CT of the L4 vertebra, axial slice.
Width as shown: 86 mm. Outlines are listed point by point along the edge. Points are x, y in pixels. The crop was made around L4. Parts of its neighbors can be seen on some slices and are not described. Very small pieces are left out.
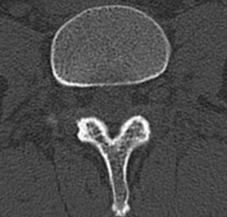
- Parts of L4 on this slice: the vertebral body, both laminae and the spinous process.
Vertebral body of L4: outline 101,3 136,6 164,24 172,58 162,77 134,87 55,85 48,58 53,33 73,13.
Right lamina of L4: outline 84,116 98,116 105,121 108,134 112,138 115,136 116,153 101,154 92,145 77,139 75,120.
The left lamina of L4 is at outline 134,115 149,119 150,141 133,153 116,153 115,135 121,124.
Position of the spinous process of L4: outline 106,153 133,153 127,166 126,178 131,190 128,202 131,212 127,216 116,216 111,212 113,191 107,164 101,154.